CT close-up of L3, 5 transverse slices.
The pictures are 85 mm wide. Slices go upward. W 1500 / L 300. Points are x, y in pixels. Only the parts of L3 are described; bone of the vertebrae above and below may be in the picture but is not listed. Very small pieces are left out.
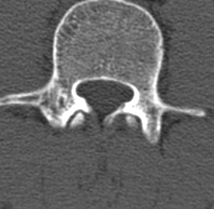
Image 1, axial, parts of L3: right inferior articular process of L3 at (79, 118); left inferior articular process of L3 at (131, 121).
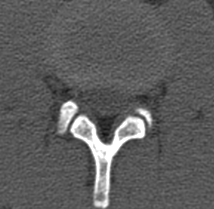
Image 2, axial, parts of L3: right lamina of L3 at (86, 131); left lamina of L3 at (126, 131); right inferior articular process of L3 at (71, 128); left inferior articular process of L3 at (142, 128); spinous process of L3 at (103, 162).
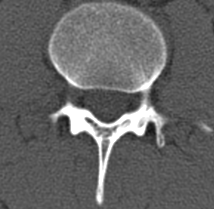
Image 3, axial, parts of L3: vertebral body of L3 at (97, 45); left pedicle of L3 at (145, 105); left transverse process of L3 at (203, 126); right lamina of L3 at (81, 120); left lamina and pars region of L3 at (136, 122); spinous process of L3 at (103, 153).
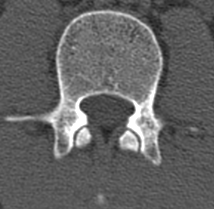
Image 4, axial, parts of L3: vertebral body of L3 at (100, 52); right pedicle of L3 at (66, 101); left pedicle of L3 at (146, 105); right transverse process of L3 at (10, 118); right superior articular process of L3 at (63, 143); left superior articular process of L3 at (149, 144); right lamina and pars region of L3 at (57, 116); left lamina and pars region of L3 at (151, 119).
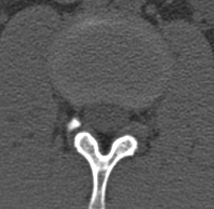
Image 5, axial, parts of L3: right superior articular process of L3 at (74, 123).
On image 4 the left pedicle is about 9 mm wide. The bony canal measures about 12 mm from front to back in the midline. The body is about 43 mm wide and 33 mm deep at mid-height.